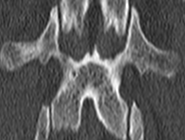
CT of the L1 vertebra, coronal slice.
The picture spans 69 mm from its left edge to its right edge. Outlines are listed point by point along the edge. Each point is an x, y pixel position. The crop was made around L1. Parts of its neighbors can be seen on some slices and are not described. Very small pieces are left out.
{"right transverse process of L1": "outline (5, 41) (34, 44) (29, 62) (16, 70) (2, 69) (0, 49)", "left transverse process of L1": "outline (152, 46) (178, 55) (179, 66) (174, 78) (167, 79) (155, 72)", "right superior articular process of L1": "outline (52, 6) (57, 6) (59, 10) (61, 34) (57, 43) (45, 44) (40, 37)", "left superior articular process of L1": "outline (132, 6) (138, 11) (145, 36) (138, 43) (128, 44) (126, 37)", "right lamina and pars region of L1": "outline (39, 37) (46, 44) (59, 41) (64, 55) (76, 60) (91, 51) (91, 100) (84, 103) (82, 122) (77, 131) (71, 129) (62, 106) (53, 100) (62, 78) (60, 63) (54, 58) (45, 65) (37, 60) (30, 61) (33, 44)", "left lamina and pars region of L1": "outline (145, 36) (152, 44) (155, 72) (140, 74) (132, 65) (125, 67) (121, 94) (126, 103) (114, 114) (109, 127) (104, 128) (96, 118) (91, 101) (91, 50) (97, 45) (104, 57) (111, 58) (123, 49) (125, 42) (137, 43)", "right inferior articular process of L1": "outline (52, 99) (62, 105) (72, 128) (54, 130) (50, 112)", "left inferior articular process of L1": "outline (126, 103) (129, 110) (127, 135) (125, 139) (119, 139) (109, 132) (108, 127) (114, 113)"}
Parts of L1 on this slice: both transverse processes, both superior articular processes, both laminae with the pars regions and both inferior articular processes.